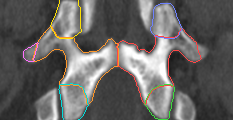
CT of the L4 vertebra, coronal slice, with colored outlines.
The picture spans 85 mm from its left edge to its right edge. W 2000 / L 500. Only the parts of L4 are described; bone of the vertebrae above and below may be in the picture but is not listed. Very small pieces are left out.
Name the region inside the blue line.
The left superior articular process of L4.
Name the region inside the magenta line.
The right transverse process of L4.
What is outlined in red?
The left lamina and pars region of L4.
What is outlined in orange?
The right lamina and pars region of L4.
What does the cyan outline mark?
The right inferior articular process of L4.
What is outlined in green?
The left inferior articular process of L4.
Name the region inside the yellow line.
The right superior articular process of L4.